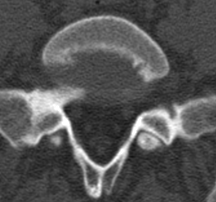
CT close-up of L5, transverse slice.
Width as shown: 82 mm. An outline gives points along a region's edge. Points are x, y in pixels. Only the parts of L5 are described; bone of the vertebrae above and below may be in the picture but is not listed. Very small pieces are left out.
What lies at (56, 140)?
The right inferior articular process of L5.
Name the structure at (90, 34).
The vertebral body of L5.
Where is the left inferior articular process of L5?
Outline 140,131 157,138 162,146 154,151 139,147 137,138.